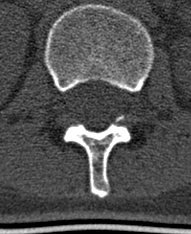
Lumbar spine CT, cropped around L1, axial slice.
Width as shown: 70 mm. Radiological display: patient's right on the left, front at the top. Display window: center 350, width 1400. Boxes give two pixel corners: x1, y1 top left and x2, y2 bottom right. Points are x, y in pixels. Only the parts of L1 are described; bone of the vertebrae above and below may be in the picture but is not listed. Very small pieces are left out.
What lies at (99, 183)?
The spinous process of L1.
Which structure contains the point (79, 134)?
The right lamina of L1.
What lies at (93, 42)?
The vertebral body of L1.
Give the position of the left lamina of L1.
Box x1=98 y1=115 x2=132 y2=154.